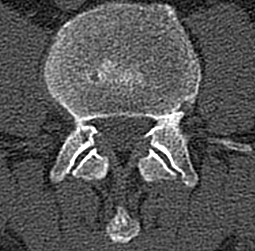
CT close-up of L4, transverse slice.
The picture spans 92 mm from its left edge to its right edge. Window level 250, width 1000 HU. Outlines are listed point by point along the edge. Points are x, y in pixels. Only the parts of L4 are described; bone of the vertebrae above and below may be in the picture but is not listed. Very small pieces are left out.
Position of the vertebral body of L4: outline 105,1 175,7 202,74 197,100 183,114 89,122 70,117 50,99 42,74 53,36 67,19.
The right pedicle of L4 is at outline 71,116 75,118 91,121 88,126 73,129 73,126 71,124.
The left pedicle of L4 is at outline 185,111 187,114 182,129 167,129 156,126 154,119 176,115.
The left transverse process of L4 is at outline 209,135 218,138 231,138 237,142 248,144 253,149 251,152 232,151 205,138.
Position of the right superior articular process of L4: outline 88,124 94,125 100,135 98,134 95,137 94,145 77,160 73,174 69,175 63,182 55,183 51,179 50,172 64,138 70,132.
Left superior articular process of L4: outline 159,125 176,133 186,142 192,162 199,175 199,183 194,188 188,188 183,184 179,175 174,174 167,159 160,152 151,148 150,141 144,137 151,128.
Position of the left lamina and pars region of L4: outline 169,129 182,129 182,130 187,134 189,134 190,135 190,142 188,144 189,145 189,149 188,147 186,143 184,142 184,140 181,137 180,137 175,133 173,133.
The slice cuts L4 through the vertebral body, both pedicles, the left transverse process, both superior articular processes and the left lamina and pars region. Width of the left pedicle on this slice: about 10 mm.